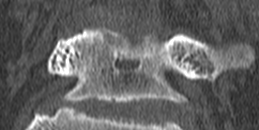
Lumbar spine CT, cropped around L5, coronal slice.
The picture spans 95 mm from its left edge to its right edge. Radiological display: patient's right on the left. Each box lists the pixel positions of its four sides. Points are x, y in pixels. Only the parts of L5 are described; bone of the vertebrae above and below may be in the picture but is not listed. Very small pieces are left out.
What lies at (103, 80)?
The vertebral body of L5.
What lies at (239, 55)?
The left transverse process of L5.
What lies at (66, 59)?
The right pedicle of L5.
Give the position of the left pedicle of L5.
Box left=163, top=34, right=215, bottom=81.
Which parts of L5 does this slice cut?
The vertebral body, both pedicles and the left transverse process.